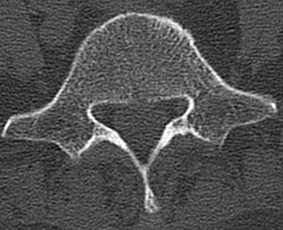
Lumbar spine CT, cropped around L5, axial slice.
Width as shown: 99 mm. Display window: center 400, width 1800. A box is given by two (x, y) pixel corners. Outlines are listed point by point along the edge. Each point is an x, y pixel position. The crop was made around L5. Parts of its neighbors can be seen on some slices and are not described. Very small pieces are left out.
Of L5, the slice shows the vertebral body, both pedicles, both transverse processes, both laminae with the pars regions and the spinous process.
The vertebral body of L5 is at box (62, 11)-(214, 107).
Position of the right pedicle of L5: box (48, 83)-(99, 123).
Left pedicle of L5: box (185, 71)-(232, 114).
Right transverse process of L5: box (2, 107)-(58, 142).
Left transverse process of L5: box (226, 91)-(277, 127).
The right lamina and pars region of L5 is at outline (57, 122) (100, 122) (109, 126) (120, 133) (140, 162) (145, 164) (145, 169) (138, 170) (127, 154) (107, 141) (97, 143) (81, 155) (78, 163) (73, 162) (53, 144) (46, 142) (56, 132).
Position of the left lamina and pars region of L5: outline (183, 113) (230, 114) (232, 121) (238, 125) (218, 152) (190, 135) (176, 137) (145, 169) (145, 162) (167, 124).
Position of the spinous process of L5: outline (142, 169) (149, 169) (149, 183) (161, 210) (155, 213) (148, 213) (144, 207) (145, 192) (143, 189) (145, 185) (142, 175) (138, 170).